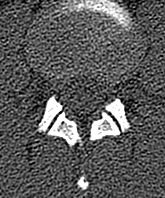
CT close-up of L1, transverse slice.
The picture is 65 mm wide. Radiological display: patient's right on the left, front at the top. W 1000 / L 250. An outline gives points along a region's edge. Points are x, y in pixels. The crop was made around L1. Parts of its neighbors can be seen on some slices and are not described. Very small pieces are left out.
The slice cuts L1 through both laminae and both inferior articular processes.
Position of the right lamina of L1: outline 67,119 76,122 80,136 80,140 73,146 62,138 57,137.
The left lamina of L1 is at outline 98,119 103,119 109,136 99,141 92,141 90,140 90,128 92,123.
Right inferior articular process of L1: outline 64,112 67,120 61,131 55,137 49,136 48,131 52,123 57,116.
Position of the left inferior articular process of L1: outline 103,112 114,118 119,126 120,135 109,136 102,119.